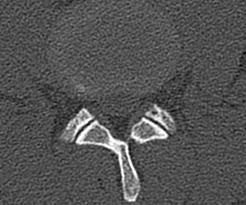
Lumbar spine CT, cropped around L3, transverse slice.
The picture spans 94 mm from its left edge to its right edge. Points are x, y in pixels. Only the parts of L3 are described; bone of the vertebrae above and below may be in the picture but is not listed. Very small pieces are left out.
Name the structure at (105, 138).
The right lamina of L3.
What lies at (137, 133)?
The left lamina of L3.
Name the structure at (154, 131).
The left inferior articular process of L3.
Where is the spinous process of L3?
(130, 181).